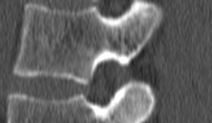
CT close-up of L1, sagittal slice.
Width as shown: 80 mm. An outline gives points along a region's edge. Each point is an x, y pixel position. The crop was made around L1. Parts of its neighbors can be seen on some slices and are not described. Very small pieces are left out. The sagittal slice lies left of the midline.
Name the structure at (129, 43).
The left lamina and pars region of L1.
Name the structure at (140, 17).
The left superior articular process of L1.
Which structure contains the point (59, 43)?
The vertebral body of L1.
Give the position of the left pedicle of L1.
Outline (103, 18) (116, 19) (117, 58) (96, 64) (95, 39).
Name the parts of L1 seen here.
The vertebral body, the left pedicle, the left superior articular process and the left lamina and pars region.